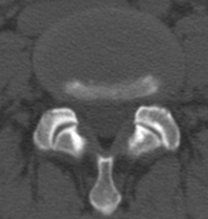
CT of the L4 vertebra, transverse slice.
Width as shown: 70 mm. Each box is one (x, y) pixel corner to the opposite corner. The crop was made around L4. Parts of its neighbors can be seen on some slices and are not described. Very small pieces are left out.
The slice cuts L4 through both laminae, both inferior articular processes and the spinous process.
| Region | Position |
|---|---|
| right lamina of L4 | box (64, 132) to (87, 160) |
| left lamina of L4 | box (123, 133) to (151, 160) |
| right inferior articular process of L4 | box (52, 124) to (78, 152) |
| left inferior articular process of L4 | box (134, 123) to (163, 151) |
| spinous process of L4 | box (89, 166) to (121, 215) |